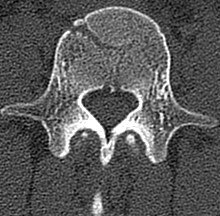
CT close-up of L4, three planes.
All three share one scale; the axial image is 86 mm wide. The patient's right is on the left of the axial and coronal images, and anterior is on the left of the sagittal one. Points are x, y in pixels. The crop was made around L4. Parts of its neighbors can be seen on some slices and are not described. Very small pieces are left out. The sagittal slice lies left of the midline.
Image 1, axial, parts of L4: vertebral body of L4 at (117, 48); right pedicle of L4 at (55, 95); left pedicle of L4 at (164, 101); right transverse process of L4 at (33, 110); left transverse process of L4 at (182, 117); right superior articular process of L4 at (59, 139); left superior articular process of L4 at (156, 144); right lamina and pars region of L4 at (82, 118); left lamina and pars region of L4 at (134, 121); spinous process of L4 at (107, 150).
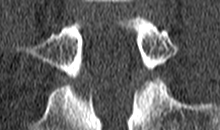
Image 2, coronal, parts of L4: vertebral body of L4 at (138, 24); right pedicle of L4 at (64, 49); left pedicle of L4 at (155, 46); right transverse process of L4 at (34, 50).
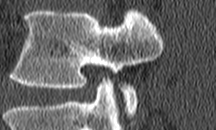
Image 3, sagittal, parts of L4: vertebral body of L4 at (57, 47); left pedicle of L4 at (101, 57); left superior articular process of L4 at (141, 37); left lamina and pars region of L4 at (121, 57); left inferior articular process of L4 at (130, 96).
- On image 1 the right pedicle is about 15 mm wide and the left pedicle about 14 mm.
- The interpedicular distance on image 1 is about 22 mm.